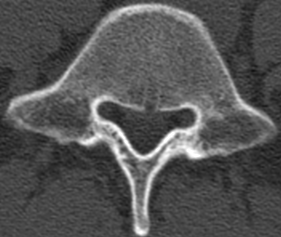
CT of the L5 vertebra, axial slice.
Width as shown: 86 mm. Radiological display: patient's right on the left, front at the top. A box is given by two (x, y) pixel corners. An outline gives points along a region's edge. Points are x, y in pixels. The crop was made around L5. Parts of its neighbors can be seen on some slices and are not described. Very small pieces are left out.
Of L5, the slice shows the vertebral body, both pedicles, both transverse processes, both laminae with the pars regions and the spinous process.
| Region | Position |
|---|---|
| vertebral body of L5 | box (61, 1)-(238, 113) |
| right pedicle of L5 | box (43, 73)-(105, 115) |
| left pedicle of L5 | box (189, 88)-(249, 125) |
| right transverse process of L5 | box (4, 88)-(54, 137) |
| left transverse process of L5 | box (240, 104)-(278, 149) |
| right lamina and pars region of L5 | outline (100, 113) (118, 123) (126, 131) (129, 140) (144, 152) (142, 176) (128, 179) (129, 184) (107, 144) (96, 150) (86, 150) (79, 144) (59, 145) (47, 137) (41, 137) (51, 126) (48, 124) (53, 115) |
| left lamina and pars region of L5 | box (142, 123)-(249, 178) |
| spinous process of L5 | box (127, 176)-(154, 236) |